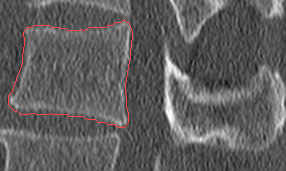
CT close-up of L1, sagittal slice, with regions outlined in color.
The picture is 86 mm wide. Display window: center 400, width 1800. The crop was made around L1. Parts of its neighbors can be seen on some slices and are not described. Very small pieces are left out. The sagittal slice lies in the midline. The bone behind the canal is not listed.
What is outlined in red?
The vertebral body of L1.